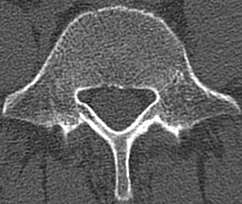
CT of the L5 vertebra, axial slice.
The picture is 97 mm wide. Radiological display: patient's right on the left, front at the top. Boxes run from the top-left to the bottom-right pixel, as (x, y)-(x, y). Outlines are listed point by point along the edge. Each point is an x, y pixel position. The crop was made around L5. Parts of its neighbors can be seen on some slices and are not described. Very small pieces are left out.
Findings: Parts of L5 on this slice: the vertebral body, both pedicles, both transverse processes, both laminae with the pars regions and the spinous process.
Position of the vertebral body of L5: box (43, 4)-(192, 91).
Right pedicle of L5: box (34, 67)-(83, 102).
Position of the left pedicle of L5: box (152, 71)-(202, 99).
Right transverse process of L5: box (2, 79)-(41, 119).
Left transverse process of L5: box (198, 84)-(241, 116).
Position of the right lamina and pars region of L5: outline (54, 100) (57, 102) (86, 102) (110, 127) (121, 133) (121, 146) (111, 147) (104, 138) (85, 123) (82, 123) (71, 135) (64, 137) (58, 125) (39, 126) (16, 118) (38, 112) (41, 107) (40, 101).
Left lamina and pars region of L5: outline (155, 98) (199, 99) (199, 109) (202, 112) (222, 114) (194, 127) (183, 129) (178, 136) (171, 135) (161, 125) (154, 124) (135, 141) (132, 147) (121, 147) (120, 131) (134, 122).
The spinous process of L5 is at box (111, 146)-(132, 202).